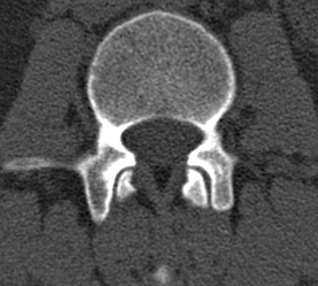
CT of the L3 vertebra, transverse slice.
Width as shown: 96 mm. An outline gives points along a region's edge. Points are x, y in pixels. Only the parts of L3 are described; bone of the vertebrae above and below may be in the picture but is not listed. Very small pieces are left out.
Position of the vertebral body of L3: outline 150,8 201,22 227,48 238,93 220,121 132,126 93,115 85,82 98,43 119,22.
Right pedicle of L3: outline 96,118 127,122 132,127 126,131 120,145 95,148 98,130.
Position of the left pedicle of L3: outline 213,119 219,119 217,128 222,138 220,146 201,143 203,137 194,125.
The right transverse process of L3 is at outline 26,156 45,156 58,161 75,158 80,160 75,171 63,166 34,172 8,172 3,169 3,164 10,159.
Right superior articular process of L3: outline 124,146 132,151 132,167 118,176 111,212 104,222 97,224 88,212 83,182 101,158.
Position of the left superior articular process of L3: outline 200,144 216,150 230,167 235,206 227,213 217,213 209,206 206,174 187,166 187,154.
Right lamina and pars region of L3: outline 122,143 124,144 122,148 117,148 100,160 85,182 75,172 84,154 90,153 95,148.
Position of the left lamina and pars region of L3: outline 208,145 222,145 235,156 237,163 233,171 233,177 230,168 224,159 215,150.
- Parts of L3 on this slice: the vertebral body, both pedicles, the right transverse process, both superior articular processes and both laminae with the pars regions.
- On this slice the right pedicle is about 8 mm wide and the left pedicle about 5 mm.
- The interpedicular distance on this slice is about 23 mm.